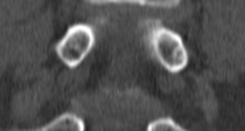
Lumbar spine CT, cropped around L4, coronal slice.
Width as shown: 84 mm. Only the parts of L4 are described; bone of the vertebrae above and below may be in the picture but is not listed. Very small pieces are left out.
- The slice cuts L4 through the vertebral body and both pedicles.
- On this slice the right pedicle is about 12 mm wide and the left pedicle about 12 mm.
- On this slice the pedicles lie about 20 mm apart.